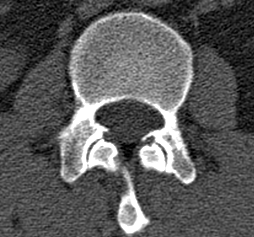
CT of the L2 vertebra, axial slice.
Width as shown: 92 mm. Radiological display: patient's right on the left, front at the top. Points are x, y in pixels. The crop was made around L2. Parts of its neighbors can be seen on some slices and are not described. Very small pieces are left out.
{"vertebral body of L2": "(124, 56)", "right pedicle of L2": "(84, 112)", "left pedicle of L2": "(170, 117)", "right superior articular process of L2": "(73, 158)", "left superior articular process of L2": "(179, 164)", "right lamina and pars region of L2": "(67, 132)"}
Of L2, the slice shows the vertebral body, both pedicles, both superior articular processes and the right lamina and pars region. On this slice the right pedicle is about 8 mm wide.